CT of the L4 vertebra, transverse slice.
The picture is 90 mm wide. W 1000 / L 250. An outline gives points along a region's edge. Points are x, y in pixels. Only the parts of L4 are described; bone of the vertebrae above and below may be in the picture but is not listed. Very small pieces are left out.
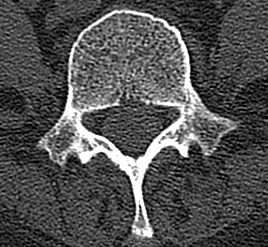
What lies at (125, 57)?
The vertebral body of L4.
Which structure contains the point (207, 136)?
The left lamina and pars region of L4.
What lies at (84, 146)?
The right lamina and pars region of L4.
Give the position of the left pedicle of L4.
Outline 190,72 199,96 215,121 170,126 180,116 180,111 173,106 149,104 159,102 173,95 185,82.
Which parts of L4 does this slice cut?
The vertebral body, both pedicles, both transverse processes, both laminae with the pars regions and the spinous process.